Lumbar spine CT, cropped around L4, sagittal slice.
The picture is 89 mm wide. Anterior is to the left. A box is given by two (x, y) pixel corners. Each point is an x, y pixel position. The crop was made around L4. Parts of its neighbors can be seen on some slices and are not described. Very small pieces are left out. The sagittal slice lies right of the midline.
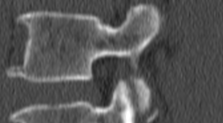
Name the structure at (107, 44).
The right pedicle of L4.
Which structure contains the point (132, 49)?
The right lamina and pars region of L4.
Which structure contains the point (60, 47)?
The vertebral body of L4.
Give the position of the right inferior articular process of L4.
Box (131, 79)-(152, 115).
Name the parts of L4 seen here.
The vertebral body, the right pedicle, the right superior articular process, the right lamina and pars region and the right inferior articular process.